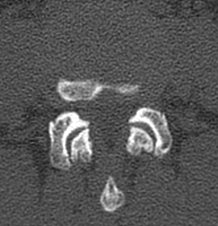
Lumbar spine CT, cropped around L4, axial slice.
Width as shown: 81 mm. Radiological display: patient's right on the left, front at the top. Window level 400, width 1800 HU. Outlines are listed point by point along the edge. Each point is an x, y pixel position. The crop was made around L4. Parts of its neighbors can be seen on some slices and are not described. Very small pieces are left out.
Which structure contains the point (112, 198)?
The spinous process of L4.
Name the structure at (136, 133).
The left inferior articular process of L4.
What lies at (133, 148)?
The left lamina of L4.
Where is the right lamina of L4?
Outline 90,139 95,142 95,157 92,163 85,163 81,158 85,158 89,154.